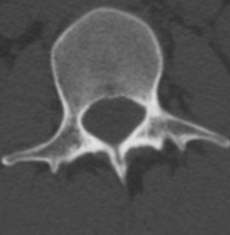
CT close-up of L2, transverse slice.
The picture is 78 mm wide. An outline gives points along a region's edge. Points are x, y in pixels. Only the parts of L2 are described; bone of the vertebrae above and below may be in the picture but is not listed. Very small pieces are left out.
Findings: Of L2, the slice shows the vertebral body, both pedicles, both transverse processes, both laminae with the pars regions and the spinous process. On this slice the left pedicle is about 6 mm wide.
The vertebral body of L2 is at outline 98,6 136,13 156,32 165,58 159,101 62,110 50,46 68,25.
Right pedicle of L2: outline 63,108 86,112 83,119 86,131 56,134.
The left pedicle of L2 is at outline 159,99 162,106 177,118 142,122 145,113 140,104 151,103.
The right transverse process of L2 is at outline 44,142 47,142 47,160 45,162 23,162 13,166 1,164 0,158 6,153 34,147.
Position of the left transverse process of L2: outline 186,120 227,136 229,139 229,148 221,148 205,141 191,140 186,134 184,125.
Right lamina and pars region of L2: outline 83,131 90,132 112,146 116,147 119,144 124,164 111,162 105,153 87,154 51,172 45,163 47,141 54,134.
The left lamina and pars region of L2 is at outline 178,117 186,120 184,124 186,133 191,139 184,151 180,151 170,140 166,140 160,151 150,147 133,149 123,162 119,143 136,126 141,122.
Position of the spinous process of L2: outline 111,162 127,165 128,171 124,182 120,182.